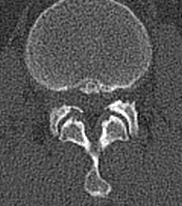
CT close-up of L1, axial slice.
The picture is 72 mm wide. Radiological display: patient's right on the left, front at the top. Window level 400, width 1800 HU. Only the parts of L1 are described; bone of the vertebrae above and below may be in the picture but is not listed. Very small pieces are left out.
The slice cuts L1 through both laminae, both inferior articular processes and the spinous process.